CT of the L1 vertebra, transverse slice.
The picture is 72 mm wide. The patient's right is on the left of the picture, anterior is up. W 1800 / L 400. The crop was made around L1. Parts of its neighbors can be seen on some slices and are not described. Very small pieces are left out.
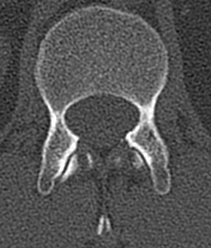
Findings: The slice cuts L1 through the vertebral body, both pedicles, both superior articular processes and both laminae with the pars regions. Width of the left pedicle on this slice: about 6 mm.